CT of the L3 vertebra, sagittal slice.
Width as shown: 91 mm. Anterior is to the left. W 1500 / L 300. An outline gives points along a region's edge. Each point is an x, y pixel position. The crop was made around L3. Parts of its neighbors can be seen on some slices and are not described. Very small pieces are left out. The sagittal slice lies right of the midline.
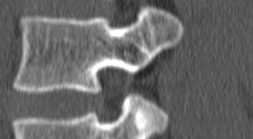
Findings: The slice cuts L3 through the vertebral body, the right pedicle, the right superior articular process and the right lamina and pars region.
Vertebral body of L3: outline 23,16 107,18 101,94 15,91.
The right pedicle of L3 is at outline 109,26 126,27 126,71 104,66 103,47.
Position of the right superior articular process of L3: outline 141,4 175,13 185,27 182,42 159,53 143,46 128,27.
Position of the right lamina and pars region of L3: outline 128,26 144,46 159,53 148,67 135,74 126,71.